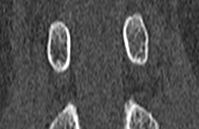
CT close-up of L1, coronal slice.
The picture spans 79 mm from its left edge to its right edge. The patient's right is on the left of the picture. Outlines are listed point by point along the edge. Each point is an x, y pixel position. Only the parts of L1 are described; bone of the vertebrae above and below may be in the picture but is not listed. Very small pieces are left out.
The vertebral body of L1 is at outline (133, 14) (140, 14) (145, 23) (145, 27) (142, 27) (136, 34) (131, 33) (127, 22) (124, 24) (125, 19).
The right pedicle of L1 is at outline (53, 22) (64, 22) (71, 33) (71, 63) (65, 72) (54, 72) (47, 61) (48, 29).
Position of the left pedicle of L1: outline (125, 22) (133, 34) (146, 26) (149, 36) (149, 59) (146, 65) (133, 65) (126, 56) (122, 34).
Of L1, the slice shows the vertebral body and both pedicles. Widths on this slice: right pedicle about 10 mm, left pedicle about 10 mm. The interpedicular distance on this slice is about 21 mm.